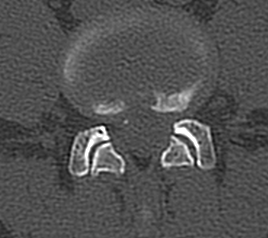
CT of the L4 vertebra, axial slice.
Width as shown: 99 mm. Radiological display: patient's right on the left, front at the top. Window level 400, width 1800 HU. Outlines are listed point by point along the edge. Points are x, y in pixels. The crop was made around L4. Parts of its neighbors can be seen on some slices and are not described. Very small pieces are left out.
Of L4, the slice shows the right lamina and both inferior articular processes.
Position of the right lamina of L4: outline 121,157 126,160 127,169 123,175 116,176 110,172 118,169 123,163 123,159.
Position of the right inferior articular process of L4: outline 103,142 112,143 114,149 123,158 123,164 116,171 103,172 97,176 92,175 91,166 94,150.
Position of the left inferior articular process of L4: outline 172,136 181,138 192,150 194,166 162,167 160,156 164,148 170,143.